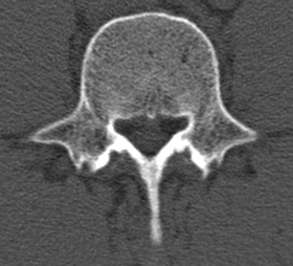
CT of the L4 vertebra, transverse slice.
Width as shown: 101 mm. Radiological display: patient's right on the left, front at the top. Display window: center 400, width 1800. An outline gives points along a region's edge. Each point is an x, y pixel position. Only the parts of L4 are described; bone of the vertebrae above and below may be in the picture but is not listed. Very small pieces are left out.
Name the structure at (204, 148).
The left lamina and pars region of L4.
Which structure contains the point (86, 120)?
The right pedicle of L4.
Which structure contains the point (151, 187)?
The spinous process of L4.
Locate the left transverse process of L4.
Outline 234,117 260,132 260,138 244,145 232,142 225,132 226,124.
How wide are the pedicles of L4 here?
Widths on this slice: right pedicle about 15 mm, left pedicle about 14 mm.